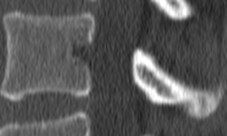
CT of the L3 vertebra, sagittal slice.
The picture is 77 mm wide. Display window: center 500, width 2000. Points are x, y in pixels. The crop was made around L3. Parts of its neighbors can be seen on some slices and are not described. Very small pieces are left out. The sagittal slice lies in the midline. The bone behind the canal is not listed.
Findings: Of L3, the slice shows the vertebral body. The body is about 30 mm high at the front, 25 mm centrally and 29 mm at the back.
Vertebral body of L3: (42, 53).